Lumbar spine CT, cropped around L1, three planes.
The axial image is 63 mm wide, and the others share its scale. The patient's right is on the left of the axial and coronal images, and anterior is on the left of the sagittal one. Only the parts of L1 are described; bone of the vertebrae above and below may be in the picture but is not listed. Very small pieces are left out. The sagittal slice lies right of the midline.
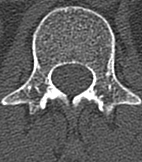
Image 1, axial, parts of L1: the vertebral body, both pedicles, both transverse processes and both laminae with the pars regions.
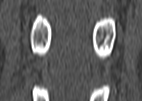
Image 2, coronal, parts of L1: both pedicles.
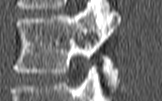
Image 3, sagittal, parts of L1: the vertebral body, the right pedicle, the right superior articular process, the right lamina and pars region and the right inferior articular process.
- On image 1 the right pedicle is about 9 mm wide.